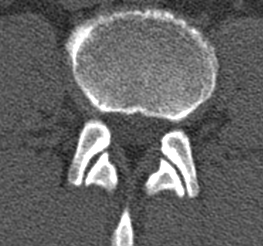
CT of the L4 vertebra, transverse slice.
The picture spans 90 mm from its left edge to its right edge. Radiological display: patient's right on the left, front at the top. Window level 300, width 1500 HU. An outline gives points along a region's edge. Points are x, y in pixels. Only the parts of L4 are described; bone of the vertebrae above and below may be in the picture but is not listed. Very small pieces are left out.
- The slice cuts L4 through the vertebral body and both superior articular processes.
Vertebral body of L4: outline (123, 6) (170, 9) (216, 46) (217, 89) (187, 119) (105, 114) (75, 86) (66, 37) (97, 12).
The right superior articular process of L4 is at outline (94, 120) (108, 126) (111, 131) (111, 144) (91, 160) (85, 171) (82, 185) (74, 187) (68, 184) (66, 174) (83, 127).
The left superior articular process of L4 is at outline (172, 130) (183, 131) (191, 143) (200, 187) (196, 197) (187, 196) (183, 177) (160, 152) (161, 137).